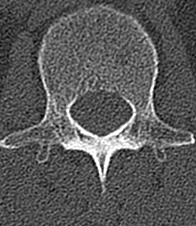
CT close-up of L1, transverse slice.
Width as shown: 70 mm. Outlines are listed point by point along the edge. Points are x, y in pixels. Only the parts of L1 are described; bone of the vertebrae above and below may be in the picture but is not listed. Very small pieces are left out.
The slice cuts L1 through the vertebral body, both pedicles, both transverse processes, both laminae with the pars regions and the spinous process. On this slice the right pedicle is about 9 mm wide and the left pedicle about 9 mm.
The vertebral body of L1 is at outline 101,5 135,16 153,38 159,55 153,103 130,106 100,93 72,106 46,105 36,60 44,31 60,16.
The right pedicle of L1 is at outline 46,105 71,105 71,113 77,123 38,124.
The left pedicle of L1 is at outline 145,103 154,104 161,120 127,122 132,113 130,106.
Position of the right transverse process of L1: outline 31,127 32,142 26,146 16,149 2,149 0,147 0,139 6,135.
The left transverse process of L1 is at outline 166,125 193,132 195,142 193,145 170,147.
The right lamina and pars region of L1 is at outline 65,123 78,123 101,135 101,157 92,158 80,151 66,151 56,146 50,159 38,163 38,147 31,141 31,127 37,124.
Left lamina and pars region of L1: outline 160,120 166,124 169,143 164,160 160,161 162,157 148,147 138,151 121,150 112,157 101,157 101,135 125,122.
Position of the spinous process of L1: outline 92,156 113,156 106,182 105,196.